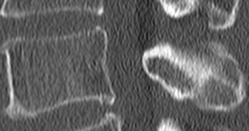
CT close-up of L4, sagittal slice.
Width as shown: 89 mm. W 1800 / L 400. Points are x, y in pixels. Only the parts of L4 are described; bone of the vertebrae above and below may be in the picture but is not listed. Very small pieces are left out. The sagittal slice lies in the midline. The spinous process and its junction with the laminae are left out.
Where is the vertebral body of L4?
(50, 71).
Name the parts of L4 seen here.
The vertebral body.
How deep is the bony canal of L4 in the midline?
The bony canal measures about 12 mm from front to back in the midline.